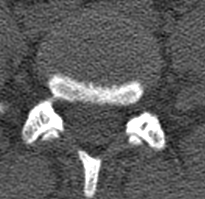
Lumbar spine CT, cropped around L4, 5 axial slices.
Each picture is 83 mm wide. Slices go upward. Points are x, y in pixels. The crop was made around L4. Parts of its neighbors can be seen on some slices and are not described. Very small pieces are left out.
Image 1, axial, parts of L4: right inferior articular process of L4 at (52, 134); left inferior articular process of L4 at (133, 139).
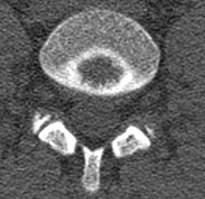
Image 2, axial, parts of L4: vertebral body of L4 at (95, 31); right lamina of L4 at (64, 142); left lamina of L4 at (123, 144); right inferior articular process of L4 at (46, 135); left inferior articular process of L4 at (144, 143); spinous process of L4 at (90, 179).
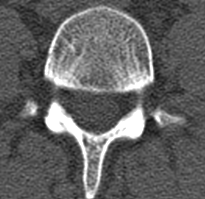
Image 3, axial, parts of L4: vertebral body of L4 at (101, 49); right pedicle of L4 at (53, 88); left pedicle of L4 at (141, 91); left transverse process of L4 at (166, 118); right lamina and pars region of L4 at (58, 120); left lamina and pars region of L4 at (133, 125); spinous process of L4 at (92, 165).
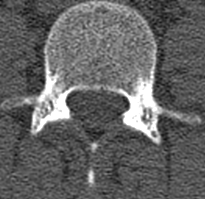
Image 4, axial, parts of L4: vertebral body of L4 at (98, 44); right pedicle of L4 at (49, 94); left pedicle of L4 at (141, 101); right transverse process of L4 at (19, 101); left transverse process of L4 at (193, 119); right superior articular process of L4 at (37, 125); left superior articular process of L4 at (147, 128); right lamina and pars region of L4 at (53, 112); left lamina and pars region of L4 at (132, 119); spinous process of L4 at (90, 175).
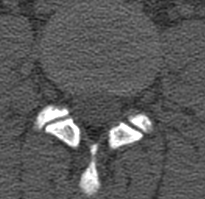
Image 5, axial, parts of L4: right superior articular process of L4 at (49, 112); left superior articular process of L4 at (142, 121).
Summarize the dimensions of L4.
On image 4 the right pedicle is about 10 mm wide and the left pedicle about 11 mm. The interpedicular distance on image 4 is about 25 mm. Midline anteroposterior diameter of the bony canal: about 15 mm. The body is about 47 mm wide and 35 mm deep at mid-height.